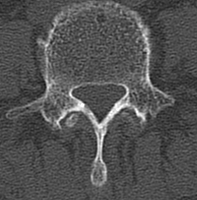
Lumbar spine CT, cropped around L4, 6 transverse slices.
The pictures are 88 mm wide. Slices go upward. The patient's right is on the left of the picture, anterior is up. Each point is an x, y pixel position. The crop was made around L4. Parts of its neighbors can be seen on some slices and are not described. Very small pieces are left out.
Image 1, axial, parts of L4: right inferior articular process of L4 at (71, 120); left inferior articular process of L4 at (125, 115).
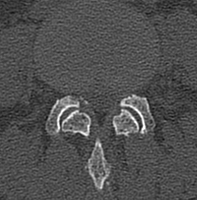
Image 2, axial, parts of L4: right lamina of L4 at (82, 125); left lamina of L4 at (120, 129); right inferior articular process of L4 at (66, 124); left inferior articular process of L4 at (129, 120); spinous process of L4 at (98, 169).
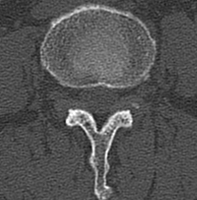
Image 3, axial, parts of L4: vertebral body of L4 at (94, 45); right lamina of L4 at (75, 117); left lamina of L4 at (119, 119); spinous process of L4 at (98, 161).
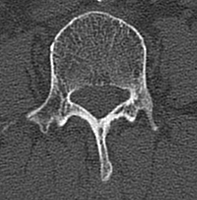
Image 4, axial, parts of L4: vertebral body of L4 at (95, 49); right pedicle of L4 at (57, 97); left pedicle of L4 at (139, 96); right transverse process of L4 at (33, 117); right lamina and pars region of L4 at (60, 116); left lamina and pars region of L4 at (131, 113); spinous process of L4 at (106, 168).
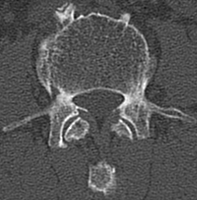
Image 5, axial, parts of L4: vertebral body of L4 at (90, 52); right pedicle of L4 at (59, 98); left pedicle of L4 at (137, 97); right transverse process of L4 at (23, 121); left transverse process of L4 at (171, 112); right superior articular process of L4 at (55, 137); left superior articular process of L4 at (128, 112); right lamina and pars region of L4 at (51, 113); left lamina and pars region of L4 at (146, 111).
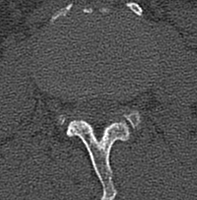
Image 6, axial, parts of L4: right superior articular process of L4 at (61, 119); left superior articular process of L4 at (134, 119).
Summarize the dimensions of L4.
Widths on image 4: right pedicle about 10 mm, left pedicle about 9 mm. On image 4 the pedicles lie about 24 mm apart. The bony canal measures about 12 mm from front to back in the midline. The body is about 43 mm wide and 35 mm deep at mid-height.